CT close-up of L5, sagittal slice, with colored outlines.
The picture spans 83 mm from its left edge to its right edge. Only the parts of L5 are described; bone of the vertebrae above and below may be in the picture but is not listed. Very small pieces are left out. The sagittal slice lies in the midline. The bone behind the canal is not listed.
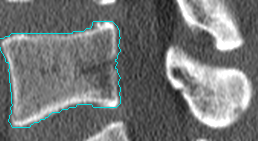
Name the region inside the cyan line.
The vertebral body of L5.